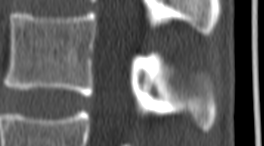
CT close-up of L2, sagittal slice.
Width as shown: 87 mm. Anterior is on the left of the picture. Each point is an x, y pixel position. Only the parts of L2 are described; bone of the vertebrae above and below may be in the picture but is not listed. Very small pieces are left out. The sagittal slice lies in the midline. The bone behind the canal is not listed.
Position of the vertebral body of L2: (57, 53).
Of L2, the slice shows the vertebral body. The body is about 26 mm high at the front, 23 mm centrally and 28 mm at the back. Midline anteroposterior diameter of the bony canal: about 12 mm.